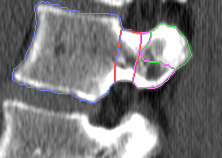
Lumbar spine CT, cropped around L1, sagittal slice, with outlines drawn in.
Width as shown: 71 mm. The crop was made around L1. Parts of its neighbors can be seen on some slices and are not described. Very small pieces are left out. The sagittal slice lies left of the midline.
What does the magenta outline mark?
The left lamina and pars region of L1.
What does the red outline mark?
The left pedicle of L1.
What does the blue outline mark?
The vertebral body of L1.
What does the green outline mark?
The left superior articular process of L1.